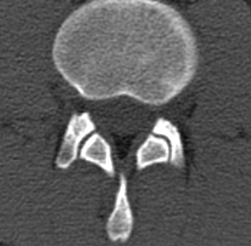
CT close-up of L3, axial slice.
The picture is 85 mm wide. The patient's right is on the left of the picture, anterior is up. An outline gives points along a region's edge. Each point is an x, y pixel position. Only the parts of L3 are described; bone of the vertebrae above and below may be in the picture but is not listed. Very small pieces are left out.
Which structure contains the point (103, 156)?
The right lamina of L3.
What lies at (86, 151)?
The right inferior articular process of L3.
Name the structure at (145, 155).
The left lamina of L3.
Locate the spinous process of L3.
Outline 120,182 127,185 135,222 127,241 112,242 107,236 105,222.
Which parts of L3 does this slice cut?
Both laminae, both inferior articular processes and the spinous process.